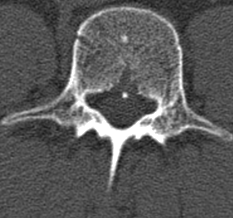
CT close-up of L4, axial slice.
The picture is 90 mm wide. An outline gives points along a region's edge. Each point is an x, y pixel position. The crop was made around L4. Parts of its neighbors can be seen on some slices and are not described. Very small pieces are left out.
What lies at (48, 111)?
The right transverse process of L4.
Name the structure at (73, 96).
The right pedicle of L4.
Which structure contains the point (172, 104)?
The left pedicle of L4.
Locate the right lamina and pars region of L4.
Outline 58,107 101,112 114,126 119,128 116,151 111,151 108,140 98,138 92,130 83,137 76,138 74,128 63,128 58,125 54,121.
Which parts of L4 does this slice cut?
The vertebral body, both pedicles, both transverse processes, both laminae with the pars regions and the spinous process.
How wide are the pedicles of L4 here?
Widths on this slice: right pedicle about 9 mm, left pedicle about 12 mm.